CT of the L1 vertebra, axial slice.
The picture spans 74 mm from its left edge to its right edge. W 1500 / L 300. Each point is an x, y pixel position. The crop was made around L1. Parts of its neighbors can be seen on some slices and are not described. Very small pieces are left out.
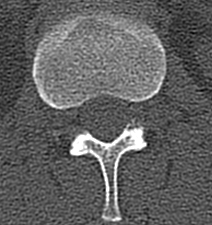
- Of L1, the slice shows the vertebral body, both laminae and the spinous process.
The vertebral body of L1 is at (80, 57).
Position of the right lamina of L1: (85, 143).
The left lamina of L1 is at (131, 139).
Position of the spinous process of L1: (111, 213).